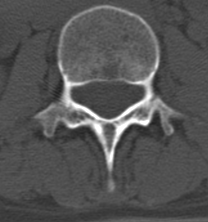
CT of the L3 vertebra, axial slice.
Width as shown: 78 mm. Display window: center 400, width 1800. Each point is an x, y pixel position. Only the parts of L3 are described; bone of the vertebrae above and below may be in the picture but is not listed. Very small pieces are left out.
Parts of L3 on this slice: the vertebral body, both pedicles, both laminae with the pars regions and the spinous process.
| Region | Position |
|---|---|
| vertebral body of L3 | (103, 43) |
| right pedicle of L3 | (65, 97) |
| left pedicle of L3 | (148, 91) |
| right lamina and pars region of L3 | (72, 116) |
| left lamina and pars region of L3 | (142, 112) |
| spinous process of L3 | (109, 147) |